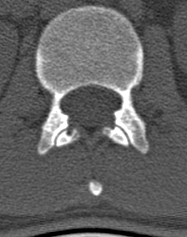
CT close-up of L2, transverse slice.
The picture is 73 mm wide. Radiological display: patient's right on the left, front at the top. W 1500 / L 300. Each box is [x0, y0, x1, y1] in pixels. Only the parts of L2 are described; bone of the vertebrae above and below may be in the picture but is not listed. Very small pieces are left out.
Of L2, the slice shows the vertebral body, both pedicles and both superior articular processes.
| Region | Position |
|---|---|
| vertebral body of L2 | box [35, 5, 145, 97] |
| right pedicle of L2 | box [50, 94, 63, 109] |
| left pedicle of L2 | box [117, 90, 133, 105] |
| right superior articular process of L2 | box [37, 108, 69, 155] |
| left superior articular process of L2 | box [113, 104, 150, 154] |